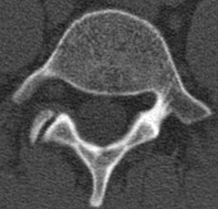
Lumbar spine CT, cropped around L5, axial slice.
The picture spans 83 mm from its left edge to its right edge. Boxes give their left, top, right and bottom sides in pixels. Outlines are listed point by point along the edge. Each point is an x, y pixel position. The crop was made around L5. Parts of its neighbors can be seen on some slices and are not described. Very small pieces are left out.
Of L5, the slice shows the vertebral body, both pedicles, both transverse processes, both laminae with the pars regions, the right inferior articular process and the spinous process.
The vertebral body of L5 is at box left=37, top=7, right=181, bottom=98.
Position of the right pedicle of L5: box left=19, top=69, right=54, bottom=100.
Left pedicle of L5: box left=152, top=77, right=191, bottom=105.
The right transverse process of L5 is at box left=10, top=87, right=28, bottom=103.
Left transverse process of L5: box left=184, top=93, right=212, bottom=125.
Right lamina and pars region of L5: outline (62, 113) (74, 122) (85, 140) (95, 144) (104, 144) (103, 159) (93, 162) (90, 170) (86, 164) (71, 149) (54, 142) (59, 141) (63, 123).
The left lamina and pars region of L5 is at outline (151, 104) (185, 105) (185, 121) (168, 117) (157, 140) (133, 149) (112, 168) (103, 159) (104, 144) (120, 139) (136, 114).
The right inferior articular process of L5 is at box left=38, top=113, right=63, bottom=143.
Spinous process of L5: box left=88, top=159, right=116, bottom=208.